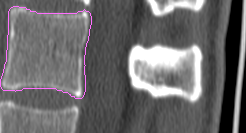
CT of the L1 vertebra, sagittal slice, with outlines drawn in.
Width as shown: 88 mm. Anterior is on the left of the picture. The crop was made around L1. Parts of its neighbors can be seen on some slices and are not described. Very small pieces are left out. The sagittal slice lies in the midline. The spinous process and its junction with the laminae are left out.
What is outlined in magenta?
The vertebral body of L1.